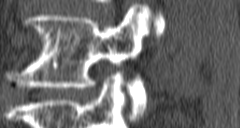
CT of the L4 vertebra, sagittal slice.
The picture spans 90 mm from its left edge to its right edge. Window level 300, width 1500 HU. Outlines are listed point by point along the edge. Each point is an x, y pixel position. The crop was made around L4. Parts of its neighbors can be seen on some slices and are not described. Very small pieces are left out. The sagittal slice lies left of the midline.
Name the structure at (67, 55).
The vertebral body of L4.
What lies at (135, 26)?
The left superior articular process of L4.
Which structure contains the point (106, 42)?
The left pedicle of L4.
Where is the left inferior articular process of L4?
Outline (133, 78) (144, 81) (148, 89) (149, 101) (144, 116) (136, 121) (130, 121) (131, 104) (126, 81).